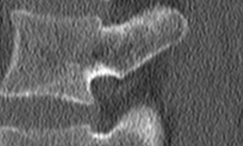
CT close-up of L2, sagittal slice.
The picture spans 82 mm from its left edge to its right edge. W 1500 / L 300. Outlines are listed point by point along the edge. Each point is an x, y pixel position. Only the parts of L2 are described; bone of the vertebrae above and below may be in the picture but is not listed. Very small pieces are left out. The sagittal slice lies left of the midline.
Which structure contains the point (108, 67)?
The left pedicle of L2.
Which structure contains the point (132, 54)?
The left lamina and pars region of L2.
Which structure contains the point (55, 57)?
The vertebral body of L2.
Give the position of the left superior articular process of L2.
Outline 156,4 176,7 189,20 187,38 158,57 122,23.